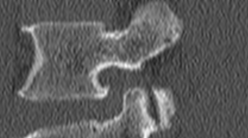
Lumbar spine CT, cropped around L4, sagittal slice.
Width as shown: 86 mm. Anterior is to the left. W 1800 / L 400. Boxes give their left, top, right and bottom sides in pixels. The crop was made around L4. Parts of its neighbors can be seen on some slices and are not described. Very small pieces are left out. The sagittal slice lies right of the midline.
Parts of L4 on this slice: the vertebral body, the right pedicle, the right superior articular process, the right lamina and pars region and the right inferior articular process.
Vertebral body of L4: box left=16, top=19, right=111, bottom=103.
Right pedicle of L4: box left=102, top=28, right=127, bottom=70.
The right superior articular process of L4 is at box left=128, top=0, right=184, bottom=51.
The right lamina and pars region of L4 appears in 2 pieces: box left=126, top=27, right=161, bottom=71; box left=153, top=86, right=172, bottom=96.
Position of the right inferior articular process of L4: box left=153, top=93, right=175, bottom=130.